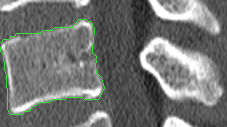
CT close-up of L4, sagittal slice, with outlines drawn in.
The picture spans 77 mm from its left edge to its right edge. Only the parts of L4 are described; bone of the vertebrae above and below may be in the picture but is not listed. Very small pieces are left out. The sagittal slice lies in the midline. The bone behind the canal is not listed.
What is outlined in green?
The vertebral body of L4.